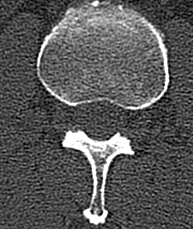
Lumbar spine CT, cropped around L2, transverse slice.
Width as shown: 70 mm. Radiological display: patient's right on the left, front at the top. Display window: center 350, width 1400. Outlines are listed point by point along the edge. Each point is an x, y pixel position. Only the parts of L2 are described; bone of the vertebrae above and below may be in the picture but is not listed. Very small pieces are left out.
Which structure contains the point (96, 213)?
The spinous process of L2.
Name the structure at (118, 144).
The left lamina of L2.
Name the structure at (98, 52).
The vertebral body of L2.
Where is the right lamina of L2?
Outline (72, 128) (82, 130) (90, 137) (100, 140) (99, 162) (89, 162) (79, 151) (64, 148) (61, 145) (65, 132).
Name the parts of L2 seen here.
The vertebral body, both laminae and the spinous process.